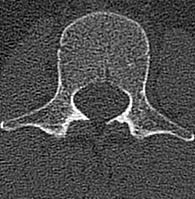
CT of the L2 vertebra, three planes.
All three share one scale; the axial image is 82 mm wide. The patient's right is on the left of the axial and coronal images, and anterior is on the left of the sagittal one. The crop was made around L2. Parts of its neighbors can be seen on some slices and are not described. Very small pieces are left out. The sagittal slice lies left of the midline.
Image 1, axial, parts of L2: the vertebral body, both pedicles, both transverse processes, both superior articular processes and both laminae with the pars regions.
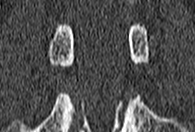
Image 2, coronal, parts of L2: both pedicles.
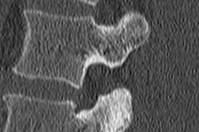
Image 3, sagittal, parts of L2: the vertebral body, the left pedicle, the left superior articular process and the left lamina and pars region.
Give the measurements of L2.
On image 1 the right pedicle is about 9 mm wide and the left pedicle about 8 mm. The interpedicular distance on image 1 is about 23 mm.